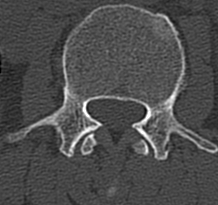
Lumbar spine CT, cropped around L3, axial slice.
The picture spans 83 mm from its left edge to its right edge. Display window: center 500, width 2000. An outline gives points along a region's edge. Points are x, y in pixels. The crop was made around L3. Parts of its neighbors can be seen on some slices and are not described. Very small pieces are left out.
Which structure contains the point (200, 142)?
The left transverse process of L3.
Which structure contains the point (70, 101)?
The right pedicle of L3.
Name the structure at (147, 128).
The left superior articular process of L3.
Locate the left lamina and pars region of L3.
Outline 146,117 149,118 173,121 175,133 171,136 169,143 162,130 152,120.
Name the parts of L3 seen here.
The vertebral body, both pedicles, both transverse processes, both superior articular processes and both laminae with the pars regions.
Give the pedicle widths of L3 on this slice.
Widths on this slice: right pedicle about 10 mm, left pedicle about 11 mm.